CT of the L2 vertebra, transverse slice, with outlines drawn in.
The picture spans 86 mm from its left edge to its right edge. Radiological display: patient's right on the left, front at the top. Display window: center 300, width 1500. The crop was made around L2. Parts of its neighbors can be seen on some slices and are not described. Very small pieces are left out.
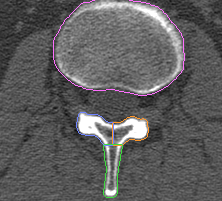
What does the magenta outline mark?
The vertebral body of L2.
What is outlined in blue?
The right lamina of L2.
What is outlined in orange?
The left lamina of L2.
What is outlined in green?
The spinous process of L2.